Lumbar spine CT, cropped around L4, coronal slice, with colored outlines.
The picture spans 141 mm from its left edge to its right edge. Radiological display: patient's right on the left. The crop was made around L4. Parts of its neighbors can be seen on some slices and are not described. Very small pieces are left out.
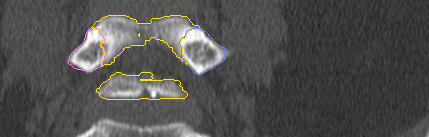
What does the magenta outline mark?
The right pedicle of L4.
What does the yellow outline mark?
The vertebral body of L4.
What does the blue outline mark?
The left pedicle of L4.